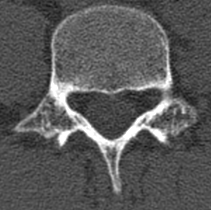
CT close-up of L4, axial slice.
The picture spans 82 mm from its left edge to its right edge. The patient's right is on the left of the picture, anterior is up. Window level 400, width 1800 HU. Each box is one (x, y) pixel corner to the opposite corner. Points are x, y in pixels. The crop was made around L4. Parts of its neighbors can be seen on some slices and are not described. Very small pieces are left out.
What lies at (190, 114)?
The left transverse process of L4.
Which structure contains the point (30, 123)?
The right transverse process of L4.
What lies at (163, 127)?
The left lamina and pars region of L4.
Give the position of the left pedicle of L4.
Box (146, 84) to (190, 115).
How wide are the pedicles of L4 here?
On this slice the right pedicle is about 9 mm wide and the left pedicle about 5 mm.